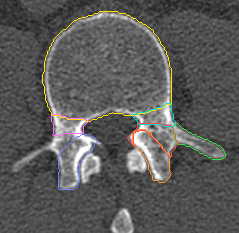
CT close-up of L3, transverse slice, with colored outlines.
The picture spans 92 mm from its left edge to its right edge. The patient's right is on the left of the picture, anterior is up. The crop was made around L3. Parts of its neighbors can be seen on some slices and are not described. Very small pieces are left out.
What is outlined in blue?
The right superior articular process of L3.
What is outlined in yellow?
The vertebral body of L3.
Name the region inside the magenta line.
The right pedicle of L3.
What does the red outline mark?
The left lamina and pars region of L3.
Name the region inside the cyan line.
The left pedicle of L3.
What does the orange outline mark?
The left superior articular process of L3.
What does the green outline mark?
The left transverse process of L3.